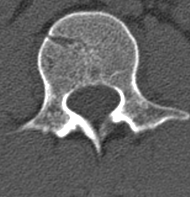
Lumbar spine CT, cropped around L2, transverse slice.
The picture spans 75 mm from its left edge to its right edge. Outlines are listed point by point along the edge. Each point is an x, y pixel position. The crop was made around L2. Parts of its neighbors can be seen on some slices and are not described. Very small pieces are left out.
The slice cuts L2 through the vertebral body, both pedicles, both transverse processes and both laminae with the pars regions. Width of the left pedicle on this slice: about 9 mm.
Position of the vertebral body of L2: outline 89,10 119,17 136,37 141,55 137,81 114,89 44,89 37,53 49,27 67,13.
Position of the right pedicle of L2: outline 45,88 60,92 74,91 68,99 70,110 40,110.
The left pedicle of L2 is at outline 135,79 142,93 153,105 146,103 122,105 119,103 119,96 113,89 126,86.
The right transverse process of L2 is at outline 32,118 34,123 33,129 23,132 16,131 21,124.
Position of the left transverse process of L2: outline 153,103 180,108 189,113 189,119 188,121 169,121 159,125 153,115.
The right lamina and pars region of L2 is at outline 70,109 90,121 96,131 96,142 85,137 79,128 61,139 52,133 43,133 33,129 33,117 38,111 68,111.
The left lamina and pars region of L2 is at outline 119,103 123,105 137,105 139,103 153,105 153,114 159,127 156,129 142,129 140,132 133,133 123,122 111,122 107,116.